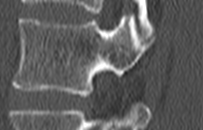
Lumbar spine CT, cropped around L1, sagittal slice.
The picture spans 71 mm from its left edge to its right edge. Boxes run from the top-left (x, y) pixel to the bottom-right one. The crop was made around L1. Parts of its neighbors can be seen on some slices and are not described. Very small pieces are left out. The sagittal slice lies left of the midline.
- Of L1, the slice shows the vertebral body, the left pedicle, the left superior articular process and the left lamina and pars region.
Vertebral body of L1: box (12, 16) to (105, 97).
The left pedicle of L1 is at box (96, 31) to (116, 72).
Position of the left superior articular process of L1: box (114, 13) to (155, 54).
The left lamina and pars region of L1 is at box (114, 33) to (142, 77).